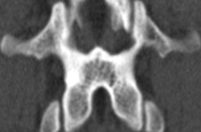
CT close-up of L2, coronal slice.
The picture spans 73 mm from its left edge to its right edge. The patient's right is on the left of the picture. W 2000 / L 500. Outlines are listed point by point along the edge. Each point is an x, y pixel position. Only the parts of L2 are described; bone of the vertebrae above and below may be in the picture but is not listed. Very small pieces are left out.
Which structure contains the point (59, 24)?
The right superior articular process of L2.
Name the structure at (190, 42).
The left transverse process of L2.
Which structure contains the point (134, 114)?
The left inferior articular process of L2.
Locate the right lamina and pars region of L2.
Outline (45, 28) (52, 39) (72, 34) (74, 43) (85, 52) (100, 45) (100, 88) (94, 95) (93, 114) (83, 125) (74, 102) (62, 94) (63, 69) (59, 60) (55, 57) (36, 60) (32, 56) (36, 36).